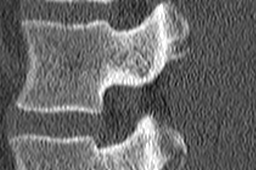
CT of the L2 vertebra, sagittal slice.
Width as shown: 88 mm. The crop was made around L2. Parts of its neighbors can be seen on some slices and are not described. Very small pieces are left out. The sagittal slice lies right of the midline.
Parts of L2 on this slice: the vertebral body, the right pedicle, the right superior articular process, the right lamina and pars region and the right inferior articular process.